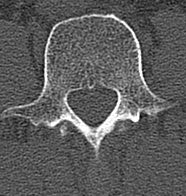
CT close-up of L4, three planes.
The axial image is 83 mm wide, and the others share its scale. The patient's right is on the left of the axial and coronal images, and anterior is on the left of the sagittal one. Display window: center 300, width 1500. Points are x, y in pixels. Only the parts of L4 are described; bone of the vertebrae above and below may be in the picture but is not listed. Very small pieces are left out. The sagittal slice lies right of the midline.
Image 1, axial, parts of L4: vertebral body of L4 at (96, 51); right pedicle of L4 at (49, 94); left pedicle of L4 at (139, 88); right transverse process of L4 at (25, 111); left transverse process of L4 at (159, 104); right superior articular process of L4 at (51, 124); right lamina and pars region of L4 at (44, 112); left lamina and pars region of L4 at (129, 109); spinous process of L4 at (96, 147).
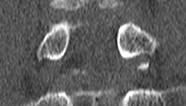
Image 2, coronal, parts of L4: vertebral body of L4 at (68, 26); right pedicle of L4 at (54, 45); left pedicle of L4 at (132, 41); left transverse process of L4 at (154, 42).
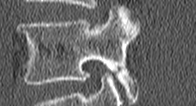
Image 3, sagittal, parts of L4: vertebral body of L4 at (56, 52); right pedicle of L4 at (94, 48); right superior articular process of L4 at (120, 28); right lamina and pars region of L4 at (114, 57); right inferior articular process of L4 at (129, 83).
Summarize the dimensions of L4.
On image 1 the right pedicle is about 12 mm wide and the left pedicle about 14 mm. The interpedicular distance on image 1 is about 22 mm. The bony canal measures about 15 mm from front to back in the midline.